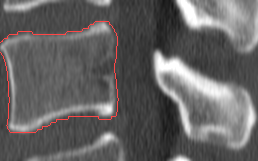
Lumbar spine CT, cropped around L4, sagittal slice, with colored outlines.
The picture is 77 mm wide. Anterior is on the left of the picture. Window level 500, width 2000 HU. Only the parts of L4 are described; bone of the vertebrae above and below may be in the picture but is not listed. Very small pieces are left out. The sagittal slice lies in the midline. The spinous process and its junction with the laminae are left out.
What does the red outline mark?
The vertebral body of L4.